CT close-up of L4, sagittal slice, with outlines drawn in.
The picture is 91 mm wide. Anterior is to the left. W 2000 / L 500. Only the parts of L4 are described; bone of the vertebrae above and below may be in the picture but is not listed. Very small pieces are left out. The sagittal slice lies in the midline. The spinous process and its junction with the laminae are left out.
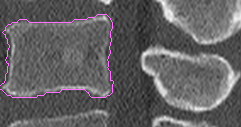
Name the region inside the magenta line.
The vertebral body of L4.